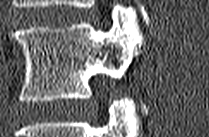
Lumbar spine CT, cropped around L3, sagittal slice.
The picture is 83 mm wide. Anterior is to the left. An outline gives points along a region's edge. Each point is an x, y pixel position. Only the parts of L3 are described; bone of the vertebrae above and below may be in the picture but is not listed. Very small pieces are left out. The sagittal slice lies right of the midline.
Position of the vertebral body of L3: outline (80, 22) (98, 29) (94, 75) (90, 80) (93, 96) (87, 101) (21, 103) (16, 97) (23, 79) (23, 56) (8, 33) (34, 24).
Right pedicle of L3: outline (98, 29) (110, 32) (111, 55) (108, 75) (94, 75) (93, 73) (93, 52).
The right superior articular process of L3 is at outline (115, 4) (131, 5) (142, 19) (147, 35) (140, 52) (134, 45) (120, 42) (110, 35) (111, 10).
Position of the right lamina and pars region of L3: outline (110, 35) (121, 42) (135, 45) (139, 50) (139, 55) (132, 62) (127, 80) (114, 80) (108, 75) (111, 54).
The right inferior articular process of L3 is at outline (138, 97) (148, 106) (148, 115) (145, 118) (136, 104).
Of L3, the slice shows the vertebral body, the right pedicle, the right superior articular process, the right lamina and pars region and the right inferior articular process.